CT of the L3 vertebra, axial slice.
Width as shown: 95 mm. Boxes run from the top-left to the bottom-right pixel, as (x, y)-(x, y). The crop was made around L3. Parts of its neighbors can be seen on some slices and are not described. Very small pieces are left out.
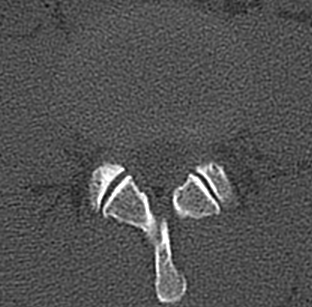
Parts of L3 on this slice: both laminae, both inferior articular processes and the spinous process.
Right lamina of L3: box (113, 181)-(164, 236).
The left lamina of L3 is at box (171, 180)-(212, 219).
The right inferior articular process of L3 is at box (102, 174)-(134, 218).
The left inferior articular process of L3 is at box (187, 173)-(221, 213).
Spinous process of L3: box (148, 234)-(188, 305).